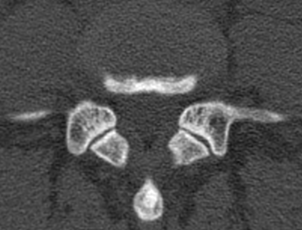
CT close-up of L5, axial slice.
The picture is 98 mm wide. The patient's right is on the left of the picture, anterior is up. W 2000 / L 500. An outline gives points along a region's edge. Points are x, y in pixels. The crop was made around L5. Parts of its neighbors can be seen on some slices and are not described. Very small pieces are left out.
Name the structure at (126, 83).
The vertebral body of L5.
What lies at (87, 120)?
The right superior articular process of L5.
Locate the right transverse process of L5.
Outline (49, 107) (51, 116) (36, 125) (18, 125) (10, 121) (15, 114).